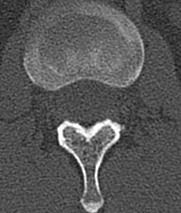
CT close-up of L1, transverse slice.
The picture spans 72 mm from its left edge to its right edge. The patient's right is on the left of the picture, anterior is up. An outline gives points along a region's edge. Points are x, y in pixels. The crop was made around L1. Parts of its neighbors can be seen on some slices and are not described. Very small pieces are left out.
Findings: Of L1, the slice shows the vertebral body, both laminae and the spinous process.
Position of the vertebral body of L1: outline (83, 3) (116, 9) (138, 27) (145, 46) (139, 79) (125, 88) (84, 80) (55, 91) (32, 83) (22, 64) (25, 48) (38, 25) (53, 15) (55, 34) (62, 42) (75, 37) (68, 31) (72, 24) (77, 38) (89, 37) (88, 31) (80, 28) (96, 25) (98, 20) (74, 13) (61, 16) (63, 8) (69, 10).
The right lamina of L1 is at outline (64, 120) (89, 127) (89, 149) (68, 152) (58, 144) (56, 127).
The left lamina of L1 is at outline (107, 118) (125, 126) (120, 139) (111, 147) (90, 149) (89, 127).
Spinous process of L1: outline (104, 147) (110, 147) (99, 170) (100, 189) (105, 203) (97, 212) (87, 212) (80, 203) (84, 189) (83, 175) (70, 151).